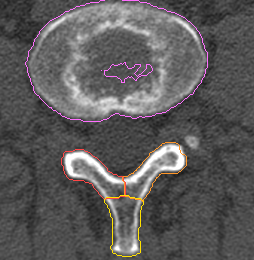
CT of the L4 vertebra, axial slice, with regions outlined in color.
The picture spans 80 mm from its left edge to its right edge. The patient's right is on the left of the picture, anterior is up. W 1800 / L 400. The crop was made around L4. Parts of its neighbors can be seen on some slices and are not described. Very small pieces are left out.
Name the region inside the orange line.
The left lamina of L4.
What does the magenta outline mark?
The vertebral body of L4.
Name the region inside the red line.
The right lamina of L4.
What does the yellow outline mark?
The spinous process of L4.